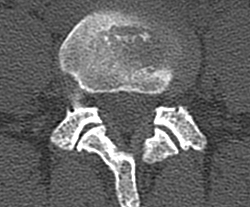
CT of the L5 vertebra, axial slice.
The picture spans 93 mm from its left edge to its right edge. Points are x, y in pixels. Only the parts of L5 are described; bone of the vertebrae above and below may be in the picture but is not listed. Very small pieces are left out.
Parts of L5 on this slice: the vertebral body, the right pedicle and both superior articular processes.
Position of the vertebral body of L5: (101, 53).
The right pedicle of L5 is at (76, 98).
Right superior articular process of L5: (65, 135).
Position of the left superior articular process of L5: (178, 120).